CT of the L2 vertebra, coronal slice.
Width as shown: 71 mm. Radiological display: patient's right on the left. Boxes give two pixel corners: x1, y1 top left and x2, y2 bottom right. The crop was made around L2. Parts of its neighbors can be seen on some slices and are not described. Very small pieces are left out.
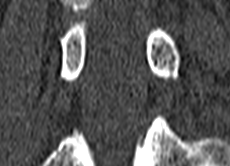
Of L2, the slice shows the vertebral body and both pedicles. On this slice the right pedicle is about 8 mm wide and the left pedicle about 10 mm. The interpedicular distance on this slice is about 20 mm.
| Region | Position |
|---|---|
| vertebral body of L2 | box x1=65 y1=18 x2=89 y2=45 |
| right pedicle of L2 | box x1=59 y1=34 x2=86 y2=80 |
| left pedicle of L2 | box x1=146 y1=28 x2=180 y2=80 |